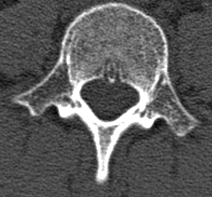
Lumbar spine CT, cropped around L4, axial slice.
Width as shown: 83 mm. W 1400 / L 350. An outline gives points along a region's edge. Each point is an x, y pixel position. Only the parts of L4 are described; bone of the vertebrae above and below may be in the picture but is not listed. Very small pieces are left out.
Findings: The slice cuts L4 through the vertebral body, both pedicles, both transverse processes, both laminae with the pars regions and the spinous process. On this slice the right pedicle is about 14 mm wide and the left pedicle about 14 mm.
Position of the vertebral body of L4: outline 102,2 128,3 156,20 170,47 170,72 163,79 131,88 119,81 81,81 61,66 59,44 66,27.
The right pedicle of L4 is at outline 61,55 62,65 72,74 82,80 91,81 81,89 81,100 28,90 47,75.
The left pedicle of L4 is at outline 168,72 176,94 185,110 135,105 138,100 138,93 132,87 149,85 162,78.
The right transverse process of L4 is at outline 29,90 34,97 29,106 19,106 13,102 15,95.
The left transverse process of L4 is at outline 185,109 192,115 200,120 199,127 191,125 186,120 184,113 186,113 187,112.
The right lamina and pars region of L4 is at outline 29,90 80,100 84,98 106,122 105,145 97,144 95,147 89,128 76,115 67,119 59,117 55,106 53,106 41,115 31,115 26,106 30,104 34,98.
The left lamina and pars region of L4 is at outline 134,104 183,109 187,111 184,114 186,119 195,126 191,133 183,137 176,135 161,119 151,129 131,124 124,131 115,149 110,144 105,145 106,122 116,120.
Position of the spinous process of L4: outline 96,144 111,144 114,149 109,161 108,180 104,184 95,182 97,176.